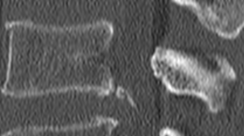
Lumbar spine CT, cropped around L4, sagittal slice.
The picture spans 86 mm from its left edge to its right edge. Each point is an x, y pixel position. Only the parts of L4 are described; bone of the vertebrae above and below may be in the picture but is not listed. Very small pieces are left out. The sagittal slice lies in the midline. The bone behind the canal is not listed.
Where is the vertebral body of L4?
(43, 59).
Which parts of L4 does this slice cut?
The vertebral body.